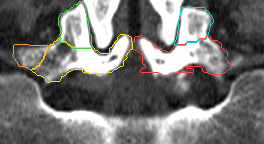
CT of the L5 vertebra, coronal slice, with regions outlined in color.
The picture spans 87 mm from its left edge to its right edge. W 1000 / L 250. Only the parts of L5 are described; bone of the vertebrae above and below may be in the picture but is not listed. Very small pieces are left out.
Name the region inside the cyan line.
The left superior articular process of L5.
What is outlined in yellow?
The right lamina and pars region of L5.
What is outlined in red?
The left lamina and pars region of L5.
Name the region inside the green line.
The right superior articular process of L5.
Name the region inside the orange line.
The right transverse process of L5.